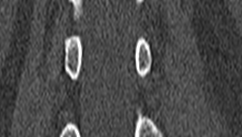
CT of the L1 vertebra, coronal slice.
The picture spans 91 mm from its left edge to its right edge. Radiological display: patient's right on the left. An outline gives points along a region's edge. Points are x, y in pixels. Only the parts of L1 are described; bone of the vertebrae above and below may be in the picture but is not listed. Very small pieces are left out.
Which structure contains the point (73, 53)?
The right pedicle of L1.
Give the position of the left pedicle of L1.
Outline 141,37 149,43 152,54 151,69 143,78 135,67 135,46.
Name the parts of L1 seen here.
Both pedicles.
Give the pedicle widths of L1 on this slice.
Widths on this slice: right pedicle about 7 mm, left pedicle about 6 mm.